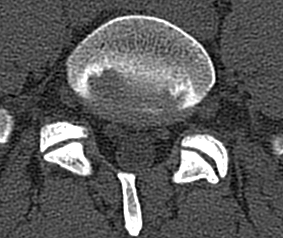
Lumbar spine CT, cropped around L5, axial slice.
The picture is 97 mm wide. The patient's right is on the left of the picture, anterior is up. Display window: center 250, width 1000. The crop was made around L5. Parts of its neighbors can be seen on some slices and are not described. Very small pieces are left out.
The slice cuts L5 through the vertebral body, both laminae, both inferior articular processes and the spinous process.